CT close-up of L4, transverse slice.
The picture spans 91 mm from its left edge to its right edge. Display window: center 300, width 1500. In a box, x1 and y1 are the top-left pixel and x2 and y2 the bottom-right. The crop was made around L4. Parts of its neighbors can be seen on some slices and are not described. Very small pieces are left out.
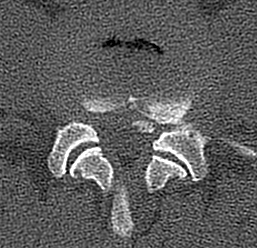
Of L4, the slice shows both laminae, both inferior articular processes and the spinous process.
Right lamina of L4: box x1=86 y1=153 x2=125 y2=201.
Left lamina of L4: box x1=144 y1=162 x2=169 y2=193.
Right inferior articular process of L4: box x1=69 y1=145 x2=102 y2=178.
Left inferior articular process of L4: box x1=151 y1=154 x2=188 y2=180.
Spinous process of L4: box x1=109 y1=199 x2=134 y2=237.